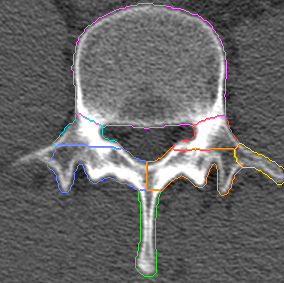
Lumbar spine CT, cropped around L4, axial slice, with outlines drawn in.
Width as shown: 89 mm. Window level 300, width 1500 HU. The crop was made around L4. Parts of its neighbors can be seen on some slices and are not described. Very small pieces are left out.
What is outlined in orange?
The left lamina and pars region of L4.
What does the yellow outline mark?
The left transverse process of L4.
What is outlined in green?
The spinous process of L4.
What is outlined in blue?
The right lamina and pars region of L4.
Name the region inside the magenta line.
The vertebral body of L4.
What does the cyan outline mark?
The right pedicle of L4.
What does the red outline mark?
The left pedicle of L4.